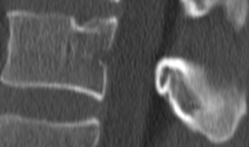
CT close-up of L2, sagittal slice.
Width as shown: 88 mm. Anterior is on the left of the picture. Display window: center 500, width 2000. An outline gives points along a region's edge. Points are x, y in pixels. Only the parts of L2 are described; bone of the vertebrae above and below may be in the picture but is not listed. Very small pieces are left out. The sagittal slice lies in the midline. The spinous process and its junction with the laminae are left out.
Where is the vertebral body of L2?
Outline 8,10 74,16 80,22 118,16 119,29 106,57 109,92 105,100 66,90 20,90 2,84.
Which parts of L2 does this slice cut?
The vertebral body.
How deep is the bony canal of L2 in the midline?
Midline anteroposterior diameter of the bony canal: about 18 mm.